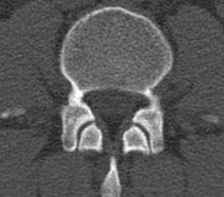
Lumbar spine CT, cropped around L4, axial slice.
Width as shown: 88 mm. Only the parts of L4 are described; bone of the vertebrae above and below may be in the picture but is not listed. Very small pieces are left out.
Parts of L4 on this slice: the vertebral body, both pedicles, both transverse processes, both superior articular processes and the right lamina and pars region.